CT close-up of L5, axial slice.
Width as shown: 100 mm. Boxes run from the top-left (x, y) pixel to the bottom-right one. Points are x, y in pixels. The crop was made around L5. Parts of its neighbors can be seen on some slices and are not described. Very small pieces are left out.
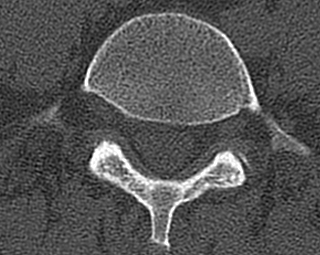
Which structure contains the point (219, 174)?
The left lamina and pars region of L5.
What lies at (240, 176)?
The left inferior articular process of L5.
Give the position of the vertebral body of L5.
Box (81, 13) to (259, 125).
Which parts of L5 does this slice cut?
The vertebral body, the left pedicle, the left transverse process, the right lamina, the left lamina and pars region, the left inferior articular process and the spinous process.